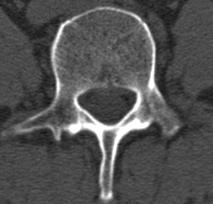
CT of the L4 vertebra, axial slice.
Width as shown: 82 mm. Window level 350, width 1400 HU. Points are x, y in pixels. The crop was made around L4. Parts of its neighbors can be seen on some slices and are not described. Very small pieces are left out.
- The slice cuts L4 through the vertebral body, both pedicles, both transverse processes, both laminae with the pars regions and the spinous process.
- Widths on this slice: right pedicle about 9 mm, left pedicle about 9 mm.
- The interpedicular distance on this slice is about 21 mm.
The vertebral body of L4 is at (106, 47).
The right pedicle of L4 is at (66, 96).
Left pedicle of L4: (149, 95).
Right transverse process of L4: (37, 121).
The left transverse process of L4 is at (175, 116).
Right lamina and pars region of L4: (72, 121).
Position of the left lamina and pars region of L4: (137, 118).
Position of the spinous process of L4: (108, 157).